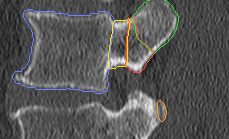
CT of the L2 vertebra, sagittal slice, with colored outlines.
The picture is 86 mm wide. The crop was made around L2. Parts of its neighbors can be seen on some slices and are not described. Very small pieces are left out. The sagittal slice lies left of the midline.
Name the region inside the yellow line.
The left pedicle of L2.
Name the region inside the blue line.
The vertebral body of L2.
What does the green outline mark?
The left superior articular process of L2.
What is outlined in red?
The left lamina and pars region of L2.
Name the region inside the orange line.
The left inferior articular process of L2.